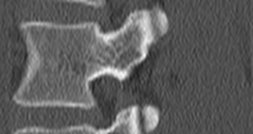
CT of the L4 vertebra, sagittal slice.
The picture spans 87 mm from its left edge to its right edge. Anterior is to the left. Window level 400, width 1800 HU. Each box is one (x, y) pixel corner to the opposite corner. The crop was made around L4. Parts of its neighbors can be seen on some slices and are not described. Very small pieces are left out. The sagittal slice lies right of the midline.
Findings: Of L4, the slice shows the vertebral body, the right pedicle, the right superior articular process, the right lamina and pars region and the right inferior articular process.
The vertebral body of L4 is at box (11, 19) to (105, 109).
Right pedicle of L4: box (98, 29) to (123, 80).
Position of the right superior articular process of L4: box (119, 8) to (156, 45).
Position of the right lamina and pars region of L4: box (121, 31) to (151, 80).
Right inferior articular process of L4: box (142, 102) to (161, 132).